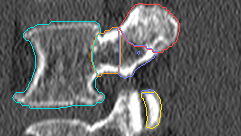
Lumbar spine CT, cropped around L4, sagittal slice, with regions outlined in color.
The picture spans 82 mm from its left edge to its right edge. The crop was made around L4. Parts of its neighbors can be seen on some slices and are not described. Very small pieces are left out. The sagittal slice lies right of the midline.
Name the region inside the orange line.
The right pedicle of L4.
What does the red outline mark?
The right superior articular process of L4.
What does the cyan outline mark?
The vertebral body of L4.
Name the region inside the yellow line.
The right inferior articular process of L4.
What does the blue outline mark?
The right lamina and pars region of L4.